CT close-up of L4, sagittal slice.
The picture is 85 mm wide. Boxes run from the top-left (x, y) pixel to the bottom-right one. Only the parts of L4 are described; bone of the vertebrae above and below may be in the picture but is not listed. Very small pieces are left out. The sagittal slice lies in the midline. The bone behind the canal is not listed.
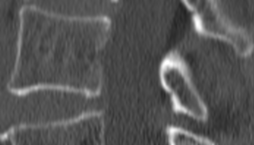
Parts of L4 on this slice: the vertebral body. The body is about 31 mm high at the front, 26 mm centrally and 28 mm at the back. Midline anteroposterior diameter of the bony canal: about 19 mm.
The vertebral body of L4 is at box (1, 5) to (113, 101).